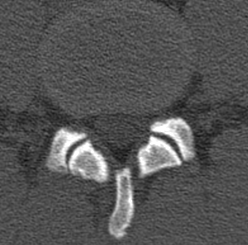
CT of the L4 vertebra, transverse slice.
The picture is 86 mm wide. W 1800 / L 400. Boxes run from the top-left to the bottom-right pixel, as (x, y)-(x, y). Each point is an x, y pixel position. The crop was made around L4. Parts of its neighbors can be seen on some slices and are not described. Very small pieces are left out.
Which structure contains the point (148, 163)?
The left lamina of L4.
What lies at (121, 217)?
The spinous process of L4.
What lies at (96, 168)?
The right lamina of L4.
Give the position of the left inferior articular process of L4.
Box (148, 136)-(183, 167).